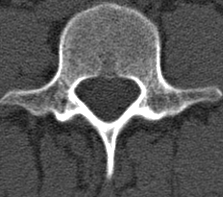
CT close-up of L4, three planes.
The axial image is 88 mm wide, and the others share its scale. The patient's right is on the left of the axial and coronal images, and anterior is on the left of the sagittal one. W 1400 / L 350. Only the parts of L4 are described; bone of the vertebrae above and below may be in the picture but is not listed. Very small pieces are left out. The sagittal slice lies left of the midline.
Image 1, axial, parts of L4: the vertebral body, both pedicles, both transverse processes, both laminae with the pars regions and the spinous process.
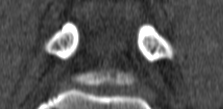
Image 2, coronal, parts of L4: the vertebral body and both pedicles.
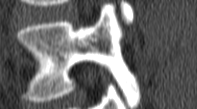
Image 3, sagittal, parts of L4: the vertebral body, the left pedicle, the left superior articular process, the left lamina and pars region and the left inferior articular process.
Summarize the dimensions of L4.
On image 1 the right pedicle is about 10 mm wide and the left pedicle about 11 mm. On image 1 the pedicles lie about 25 mm apart. The bony canal measures about 17 mm from front to back in the midline.